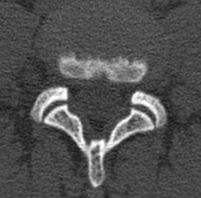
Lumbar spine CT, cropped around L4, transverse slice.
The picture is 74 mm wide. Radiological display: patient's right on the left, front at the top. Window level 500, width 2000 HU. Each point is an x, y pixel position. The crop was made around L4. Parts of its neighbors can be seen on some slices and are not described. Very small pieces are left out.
Of L4, the slice shows both laminae, both inferior articular processes and the spinous process.
The right lamina of L4 is at (73, 127).
The left lamina of L4 is at (123, 129).
The right inferior articular process of L4 is at (56, 117).
Position of the left inferior articular process of L4: (142, 122).
The spinous process of L4 is at (95, 169).